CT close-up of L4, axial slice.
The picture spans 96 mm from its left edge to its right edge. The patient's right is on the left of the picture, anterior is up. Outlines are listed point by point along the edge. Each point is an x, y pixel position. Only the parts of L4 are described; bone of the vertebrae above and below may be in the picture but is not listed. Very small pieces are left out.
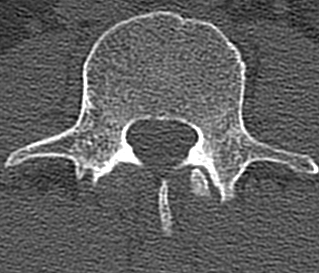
Findings: Parts of L4 on this slice: the vertebral body, both pedicles, both transverse processes, both superior articular processes, both laminae with the pars regions and the spinous process. On this slice the right pedicle is about 16 mm wide and the left pedicle about 14 mm. On this slice the pedicles lie about 21 mm apart.
The vertebral body of L4 is at outline (151, 10) (207, 18) (236, 44) (246, 63) (242, 119) (196, 129) (141, 120) (129, 128) (79, 112) (93, 40) (111, 23).
Right pedicle of L4: outline (80, 112) (128, 127) (128, 142) (74, 142) (71, 127).
Position of the left pedicle of L4: outline (243, 118) (252, 143) (196, 142) (198, 134) (193, 129).
Right transverse process of L4: outline (73, 127) (75, 140) (69, 159) (64, 156) (30, 158) (11, 169) (3, 168) (7, 158) (20, 146) (51, 137).
Left transverse process of L4: outline (251, 136) (280, 150) (307, 154) (318, 166) (318, 172) (304, 175) (291, 170) (283, 163) (257, 160) (252, 149).
The right superior articular process of L4 is at outline (98, 160) (109, 160) (115, 169) (91, 186) (91, 166).
The left superior articular process of L4 is at outline (212, 157) (228, 160) (238, 174) (237, 196) (233, 196) (239, 197) (226, 201) (226, 204) (221, 204) (218, 191) (207, 171) (206, 162).
Position of the right lamina and pars region of L4: outline (74, 142) (128, 142) (133, 152) (144, 161) (144, 169) (129, 163) (121, 163) (114, 168) (108, 160) (99, 160) (82, 180) (76, 181) (74, 165) (69, 159).
Position of the left lamina and pars region of L4: outline (196, 142) (252, 143) (257, 159) (261, 162) (250, 166) (238, 179) (229, 162) (220, 157) (211, 158) (206, 163) (207, 170) (189, 164) (177, 168) (175, 162) (183, 158).
Spinous process of L4: outline (159, 189) (168, 191) (173, 207) (173, 235) (160, 235) (156, 199).